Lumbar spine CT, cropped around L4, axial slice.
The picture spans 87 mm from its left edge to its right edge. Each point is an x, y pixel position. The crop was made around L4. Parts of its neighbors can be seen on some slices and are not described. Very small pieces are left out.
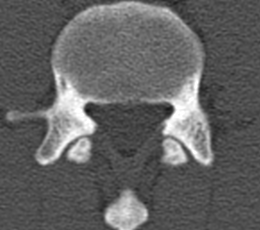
Parts of L4 on this slice: the vertebral body, both pedicles, the right transverse process, both superior articular processes and both laminae with the pars regions. On this slice the right pedicle is about 11 mm wide and the left pedicle about 9 mm.
{"vertebral body of L4": "(129, 51)", "right pedicle of L4": "(66, 104)", "left pedicle of L4": "(190, 105)", "right transverse process of L4": "(14, 116)", "right superior articular process of L4": "(65, 130)", "left superior articular process of L4": "(190, 135)", "right lamina and pars region of L4": "(52, 117)", "left lamina and pars region of L4": "(200, 119)"}